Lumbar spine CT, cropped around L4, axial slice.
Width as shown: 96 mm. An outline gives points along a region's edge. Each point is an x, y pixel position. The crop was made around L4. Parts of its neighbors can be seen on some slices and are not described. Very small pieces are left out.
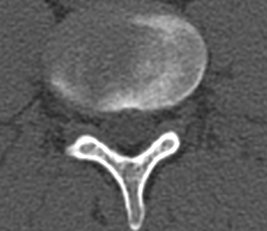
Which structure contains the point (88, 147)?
The right lamina of L4.
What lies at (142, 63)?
The vertebral body of L4.
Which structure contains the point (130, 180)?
The spinous process of L4.
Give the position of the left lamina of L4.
Outline (171, 128) (181, 135) (181, 151) (157, 167) (133, 166) (133, 154) (144, 148) (158, 133).
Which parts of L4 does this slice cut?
The vertebral body, both laminae and the spinous process.